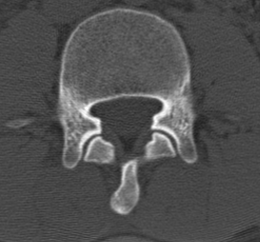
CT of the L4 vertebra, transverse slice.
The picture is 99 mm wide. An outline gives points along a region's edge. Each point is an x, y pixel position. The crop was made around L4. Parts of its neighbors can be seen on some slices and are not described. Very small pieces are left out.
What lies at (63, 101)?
The right pedicle of L4.
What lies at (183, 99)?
The left pedicle of L4.
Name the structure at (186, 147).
The left superior articular process of L4.
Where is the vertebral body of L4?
Outline 117,6 156,12 181,32 191,58 186,90 160,100 95,105 58,91 60,57 71,31 94,12.
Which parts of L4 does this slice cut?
The vertebral body, both pedicles, both transverse processes, both superior articular processes and both laminae with the pars regions.